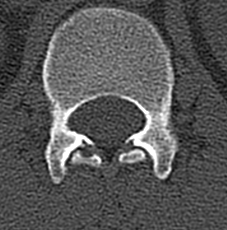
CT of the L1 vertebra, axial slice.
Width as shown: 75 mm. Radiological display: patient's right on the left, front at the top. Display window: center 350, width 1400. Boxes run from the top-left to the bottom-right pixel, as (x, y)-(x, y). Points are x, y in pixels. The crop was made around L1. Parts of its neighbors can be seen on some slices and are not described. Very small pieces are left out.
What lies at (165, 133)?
The left lamina and pars region of L1.
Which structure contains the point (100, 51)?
The vertebral body of L1.
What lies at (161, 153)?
The left superior articular process of L1.
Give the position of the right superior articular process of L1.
Box (45, 131)-(90, 184).
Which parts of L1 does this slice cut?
The vertebral body, both pedicles, both superior articular processes and both laminae with the pars regions.
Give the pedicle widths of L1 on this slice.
On this slice the right pedicle is about 6 mm wide and the left pedicle about 8 mm.